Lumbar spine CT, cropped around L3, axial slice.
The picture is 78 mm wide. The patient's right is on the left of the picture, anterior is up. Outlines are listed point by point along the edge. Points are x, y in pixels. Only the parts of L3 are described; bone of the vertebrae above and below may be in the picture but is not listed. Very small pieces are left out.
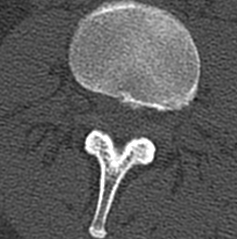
Parts of L3 on this slice: the vertebral body, both laminae and the spinous process.
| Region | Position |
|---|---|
| vertebral body of L3 | outline 116,0 163,7 192,30 203,70 190,107 134,111 74,82 67,66 73,26 |
| right lamina of L3 | outline 94,129 110,135 116,147 111,173 100,172 97,160 85,151 85,137 |
| left lamina of L3 | outline 137,137 146,137 154,142 157,149 154,161 148,165 136,165 125,176 112,174 116,148 121,150 |
| spinous process of L3 | outline 101,171 124,175 124,179 108,218 108,235 105,238 93,238 89,228 96,205 |